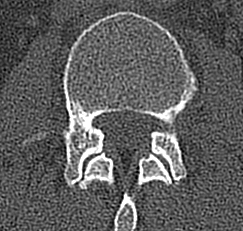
CT close-up of L3, axial slice.
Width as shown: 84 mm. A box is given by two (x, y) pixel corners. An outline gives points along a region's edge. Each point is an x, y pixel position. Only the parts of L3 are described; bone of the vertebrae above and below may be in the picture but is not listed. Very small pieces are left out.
The vertebral body of L3 is at box (62, 11)-(196, 118).
The right pedicle of L3 is at box (66, 108)-(94, 125).
Position of the left pedicle of L3: box (159, 116)-(175, 125).
Position of the right transverse process of L3: outline (42, 132) (49, 132) (49, 136) (43, 139) (40, 139) (39, 140) (36, 140) (32, 142) (26, 143) (27, 140) (30, 139) (34, 135) (36, 135).
The right superior articular process of L3 is at box (63, 128)-(104, 187).
Position of the left superior articular process of L3: box (150, 131)-(187, 186).
The right lamina and pars region of L3 is at box (63, 124)-(96, 141).
Of L3, the slice shows the vertebral body, both pedicles, the right transverse process, both superior articular processes and the right lamina and pars region.